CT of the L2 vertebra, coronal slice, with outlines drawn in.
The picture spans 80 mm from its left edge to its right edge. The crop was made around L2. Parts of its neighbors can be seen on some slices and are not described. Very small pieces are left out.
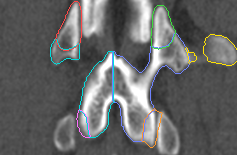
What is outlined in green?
The left superior articular process of L2.
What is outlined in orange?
The left inferior articular process of L2.
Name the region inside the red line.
The right superior articular process of L2.
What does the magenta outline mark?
The right inferior articular process of L2.
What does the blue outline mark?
The left lamina and pars region of L2.
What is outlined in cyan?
The right lamina and pars region of L2.
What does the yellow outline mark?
The left transverse process of L2.